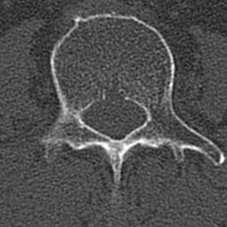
Lumbar spine CT, cropped around L3, axial slice.
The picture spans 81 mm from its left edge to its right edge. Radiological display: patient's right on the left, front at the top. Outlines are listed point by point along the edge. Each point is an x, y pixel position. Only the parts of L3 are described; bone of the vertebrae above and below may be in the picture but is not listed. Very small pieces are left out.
Of L3, the slice shows the vertebral body, both pedicles, the left transverse process, both laminae with the pars regions and the spinous process.
The vertebral body of L3 is at outline (99, 10) (133, 14) (160, 31) (176, 62) (173, 104) (145, 111) (123, 101) (87, 111) (60, 105) (52, 48) (75, 15).
Right pedicle of L3: outline (60, 105) (84, 111) (85, 123) (57, 123).
The left pedicle of L3 is at outline (169, 104) (173, 104) (175, 111) (185, 122) (182, 129) (145, 124) (146, 110) (161, 108).
Position of the left transverse process of L3: outline (185, 122) (221, 149) (226, 157) (224, 164) (215, 165) (204, 155) (186, 149) (186, 139) (182, 129).
Position of the right lamina and pars region of L3: outline (65, 122) (86, 123) (117, 138) (116, 159) (108, 159) (98, 147) (82, 151) (72, 151) (65, 147) (55, 161) (45, 161) (45, 149) (40, 143) (41, 139) (55, 124).
The left lamina and pars region of L3 is at outline (144, 123) (181, 128) (186, 138) (184, 161) (176, 160) (166, 147) (151, 149) (141, 146) (134, 148) (125, 158) (116, 159) (117, 138).
The spinous process of L3 is at outline (120, 158) (125, 158) (125, 162) (118, 187) (120, 199) (115, 204) (111, 197) (115, 183) (108, 159).